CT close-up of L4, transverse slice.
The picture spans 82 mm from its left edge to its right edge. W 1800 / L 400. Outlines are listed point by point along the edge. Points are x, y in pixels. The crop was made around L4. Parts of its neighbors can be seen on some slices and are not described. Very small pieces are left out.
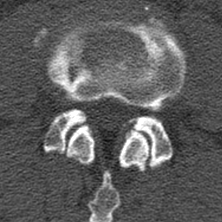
Of L4, the slice shows the vertebral body, the left pedicle and both superior articular processes.
Position of the vertebral body of L4: outline (112, 12) (154, 16) (177, 37) (187, 54) (177, 96) (143, 108) (111, 98) (79, 102) (51, 82) (47, 62) (60, 37) (78, 21), except outline (95, 34) (99, 35) (100, 40) (110, 34) (110, 39) (106, 39) (105, 41) (110, 43) (111, 46) (115, 47) (123, 43) (123, 46) (113, 52) (108, 50) (103, 52) (102, 55) (105, 56) (101, 59) (100, 56) (97, 64) (89, 65) (83, 61) (84, 49) (94, 42) (91, 40) (88, 41) (87, 37).
Left pedicle of L4: outline (151, 103) (163, 103) (163, 105) (161, 110) (156, 114) (153, 114) (147, 109) (143, 108) (143, 105).
Position of the right superior articular process of L4: outline (68, 109) (83, 110) (86, 122) (77, 125) (69, 132) (66, 137) (65, 153) (44, 153) (42, 140) (53, 117).
The left superior articular process of L4 is at outline (137, 116) (158, 118) (166, 128) (172, 142) (173, 158) (159, 168) (150, 169) (148, 167) (149, 138) (145, 134) (135, 131) (134, 125) (130, 121).